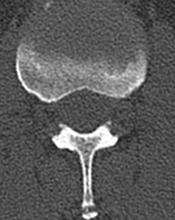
CT of the L1 vertebra, axial slice.
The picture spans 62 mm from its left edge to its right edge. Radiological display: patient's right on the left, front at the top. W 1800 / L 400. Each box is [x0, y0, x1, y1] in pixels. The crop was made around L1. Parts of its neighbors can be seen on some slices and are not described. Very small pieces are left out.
Of L1, the slice shows the vertebral body, both laminae and the spinous process.
The vertebral body of L1 is at box [14, 38, 147, 103].
The right lamina of L1 is at box [51, 125, 87, 158].
Left lamina of L1: box [84, 123, 118, 158].
Spinous process of L1: box [79, 157, 98, 219].